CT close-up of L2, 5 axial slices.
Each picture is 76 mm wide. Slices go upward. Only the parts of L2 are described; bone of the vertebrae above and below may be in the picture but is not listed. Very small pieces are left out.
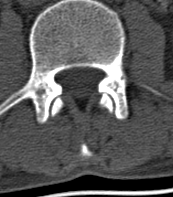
Image 1, axial, parts of L2: both inferior articular processes and the spinous process.
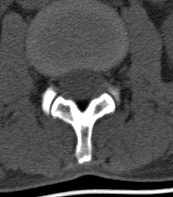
Image 2, axial, parts of L2: both laminae, the right inferior articular process and the spinous process.
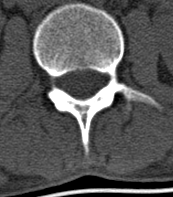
Image 3, axial, parts of L2: the vertebral body, the left pedicle, the left transverse process, the right lamina, the left lamina and pars region and the spinous process.
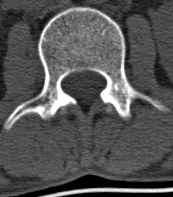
Image 4, axial, parts of L2: the vertebral body, both pedicles, both transverse processes, both superior articular processes and both laminae with the pars regions.
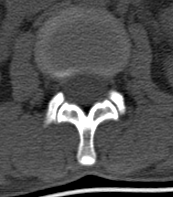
Image 5, axial, parts of L2: both superior articular processes.
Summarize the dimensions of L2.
Summary: Widths on image 4: right pedicle about 8 mm, left pedicle about 9 mm. The interpedicular distance on image 4 is about 20 mm. The bony canal measures about 12 mm from front to back in the midline. The body is about 38 mm wide and 28 mm deep at mid-height.